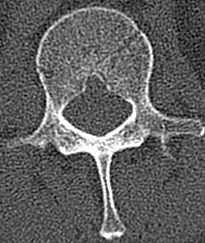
CT close-up of L1, transverse slice.
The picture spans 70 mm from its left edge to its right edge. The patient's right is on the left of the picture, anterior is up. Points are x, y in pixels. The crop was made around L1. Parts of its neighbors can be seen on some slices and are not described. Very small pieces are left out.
Vertebral body of L1: (93, 48).
The right pedicle of L1 is at (53, 116).
Left pedicle of L1: (142, 107).
The right transverse process of L1 is at (19, 142).
The left transverse process of L1 is at (181, 126).
Position of the right lamina and pars region of L1: (68, 140).
Position of the left lamina and pars region of L1: (131, 133).
Spinous process of L1: (112, 227).
Findings: The slice cuts L1 through the vertebral body, both pedicles, both transverse processes, both laminae with the pars regions and the spinous process.